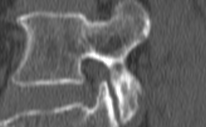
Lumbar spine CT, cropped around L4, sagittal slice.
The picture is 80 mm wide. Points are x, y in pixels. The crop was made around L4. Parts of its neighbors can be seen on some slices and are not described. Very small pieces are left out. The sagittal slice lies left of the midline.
Parts of L4 on this slice: the vertebral body, the left pedicle, the left superior articular process, the left lamina and pars region and the left inferior articular process.
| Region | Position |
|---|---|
| vertebral body of L4 | (53, 54) |
| left pedicle of L4 | (95, 48) |
| left superior articular process of L4 | (133, 24) |
| left lamina and pars region of L4 | (117, 50) |
| left inferior articular process of L4 | (128, 100) |